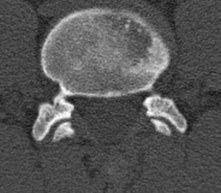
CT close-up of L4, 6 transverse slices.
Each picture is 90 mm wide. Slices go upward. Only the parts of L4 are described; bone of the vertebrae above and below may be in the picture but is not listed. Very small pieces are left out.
Image 1, axial, parts of L4: both inferior articular processes.
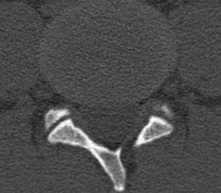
Image 2, axial, parts of L4: both laminae, both inferior articular processes and the spinous process.
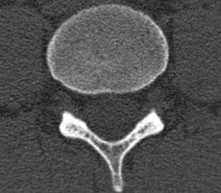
Image 3, axial, parts of L4: the vertebral body, both laminae and the spinous process.
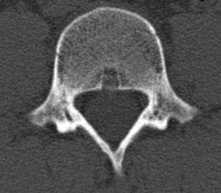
Image 4, axial, parts of L4: the vertebral body, both pedicles, both transverse processes, both laminae with the pars regions and the spinous process.
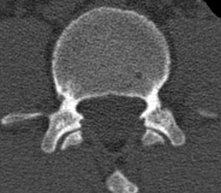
Image 5, axial, parts of L4: the vertebral body, both pedicles, both transverse processes, both superior articular processes and both laminae with the pars regions.
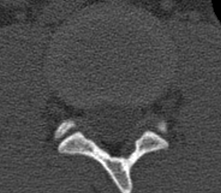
Image 6, axial, parts of L4: both superior articular processes.
On image 4 the right pedicle is about 11 mm wide and the left pedicle about 11 mm. On image 4 the pedicles lie about 29 mm apart. The bony canal measures about 20 mm from front to back in the midline. The vertebral body measures about 48 mm across at its waist and 34 mm from front to back.